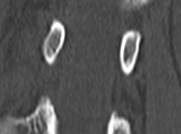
Lumbar spine CT, cropped around L1, coronal slice.
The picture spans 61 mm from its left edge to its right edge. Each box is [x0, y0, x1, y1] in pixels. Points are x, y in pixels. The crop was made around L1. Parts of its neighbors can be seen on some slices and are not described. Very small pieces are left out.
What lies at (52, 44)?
The right pedicle of L1.
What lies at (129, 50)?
The left pedicle of L1.
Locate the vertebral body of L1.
Box [122, 31, 141, 45].
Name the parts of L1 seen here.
The vertebral body and both pedicles.
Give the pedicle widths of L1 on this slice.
On this slice the right pedicle is about 7 mm wide and the left pedicle about 6 mm.